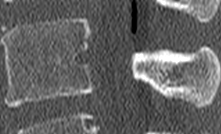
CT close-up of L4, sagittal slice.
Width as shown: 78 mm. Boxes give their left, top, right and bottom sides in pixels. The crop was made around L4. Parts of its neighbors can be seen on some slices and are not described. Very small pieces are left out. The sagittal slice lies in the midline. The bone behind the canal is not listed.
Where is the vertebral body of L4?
Box left=0, top=19, right=94, bottom=107.
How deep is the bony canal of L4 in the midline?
The bony canal measures about 15 mm from front to back in the midline.